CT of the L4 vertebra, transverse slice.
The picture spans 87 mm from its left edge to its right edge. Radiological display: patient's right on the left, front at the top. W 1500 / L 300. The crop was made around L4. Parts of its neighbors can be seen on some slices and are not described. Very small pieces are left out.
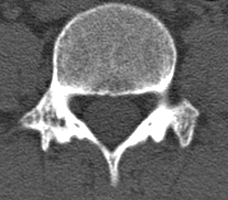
Parts of L4 on this slice: the vertebral body, both pedicles, both transverse processes, both laminae with the pars regions and the spinous process. The interpedicular distance on this slice is about 33 mm.